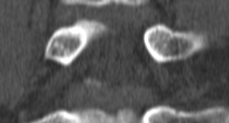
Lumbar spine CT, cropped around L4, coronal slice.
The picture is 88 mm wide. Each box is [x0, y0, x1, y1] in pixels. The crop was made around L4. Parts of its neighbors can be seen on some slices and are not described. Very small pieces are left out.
{"vertebral body of L4": "box [77, 20, 115, 44]; box [82, 78, 105, 88]", "right pedicle of L4": "box [44, 22, 88, 67]", "left pedicle of L4": "box [143, 23, 192, 65]", "left transverse process of L4": "box [182, 29, 215, 55]"}
Parts of L4 on this slice: the vertebral body, both pedicles and the left transverse process. Widths on this slice: right pedicle about 14 mm, left pedicle about 16 mm.